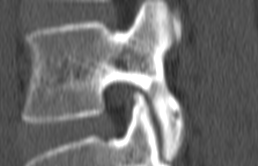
CT close-up of L4, sagittal slice.
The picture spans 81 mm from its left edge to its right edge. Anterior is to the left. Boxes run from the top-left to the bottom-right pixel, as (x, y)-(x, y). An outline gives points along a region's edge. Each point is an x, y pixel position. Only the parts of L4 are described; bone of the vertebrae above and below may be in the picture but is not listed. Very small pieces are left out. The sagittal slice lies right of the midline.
Findings: Parts of L4 on this slice: the vertebral body, the right pedicle, the right superior articular process, the right lamina and pars region and the right inferior articular process.
Position of the vertebral body of L4: box (20, 21)-(111, 123).
Right pedicle of L4: box (104, 30)-(134, 86).
Right superior articular process of L4: box (128, 0)-(175, 57).
The right lamina and pars region of L4 is at outline (132, 41) (143, 53) (165, 57) (169, 88) (183, 111) (162, 97) (136, 97) (136, 89) (131, 85) (134, 74).
The right inferior articular process of L4 is at box (151, 97)-(186, 164).